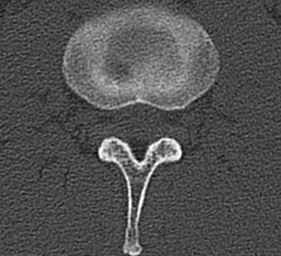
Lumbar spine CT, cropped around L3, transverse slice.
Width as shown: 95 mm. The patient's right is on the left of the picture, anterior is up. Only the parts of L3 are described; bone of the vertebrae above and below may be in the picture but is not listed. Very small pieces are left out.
Parts of L3 on this slice: the vertebral body, both laminae and the spinous process.